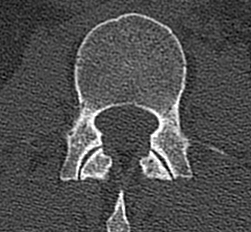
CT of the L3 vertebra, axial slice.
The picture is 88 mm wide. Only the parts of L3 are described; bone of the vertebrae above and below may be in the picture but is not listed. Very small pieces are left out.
Findings: The slice cuts L3 through the vertebral body, both pedicles, both superior articular processes and both laminae with the pars regions.